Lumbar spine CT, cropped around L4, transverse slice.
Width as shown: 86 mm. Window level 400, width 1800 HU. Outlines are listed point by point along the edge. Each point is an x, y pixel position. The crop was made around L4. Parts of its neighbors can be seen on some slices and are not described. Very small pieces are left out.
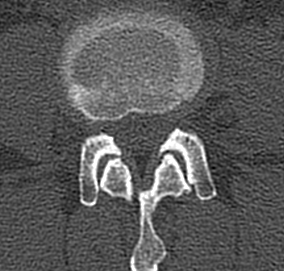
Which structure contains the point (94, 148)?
The right superior articular process of L4.
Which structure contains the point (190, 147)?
The left superior articular process of L4.
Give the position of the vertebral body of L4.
Outline 114,9 171,15 193,33 205,81 191,100 173,112 108,122 88,121 71,106 59,70 67,37.